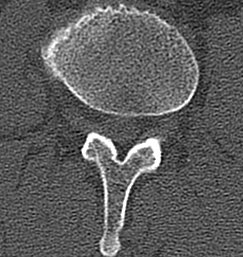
CT close-up of L3, transverse slice.
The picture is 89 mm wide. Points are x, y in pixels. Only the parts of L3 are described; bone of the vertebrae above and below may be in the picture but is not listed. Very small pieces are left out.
Position of the vertebral body of L3: (124, 62).
Position of the right lamina of L3: (98, 150).
Left lamina of L3: (144, 157).
The spinous process of L3 is at (116, 191).
Of L3, the slice shows the vertebral body, both laminae and the spinous process.